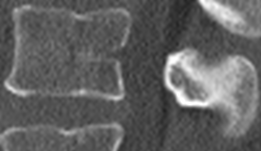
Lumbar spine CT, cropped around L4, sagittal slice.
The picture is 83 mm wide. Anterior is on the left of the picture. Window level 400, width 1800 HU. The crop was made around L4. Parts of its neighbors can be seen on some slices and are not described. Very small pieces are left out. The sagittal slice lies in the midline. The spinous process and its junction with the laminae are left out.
- The slice cuts L4 through the vertebral body.
- The bony canal measures about 12 mm from front to back in the midline.